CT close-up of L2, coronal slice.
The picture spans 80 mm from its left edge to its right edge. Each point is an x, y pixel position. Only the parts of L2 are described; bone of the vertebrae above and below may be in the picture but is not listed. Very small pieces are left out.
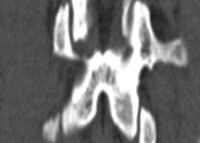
Parts of L2 on this slice: the left transverse process, both superior articular processes, both laminae with the pars regions and both inferior articular processes.
The left transverse process of L2 is at (175, 52).
Right superior articular process of L2: (61, 39).
Left superior articular process of L2: (140, 31).
The right lamina and pars region of L2 appears in 2 pieces: (72, 56); (84, 95).
The left lamina and pars region of L2 is at (121, 74).
Right inferior articular process of L2: (71, 119).
Left inferior articular process of L2: (129, 126).